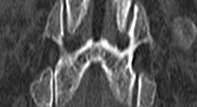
CT close-up of L4, coronal slice.
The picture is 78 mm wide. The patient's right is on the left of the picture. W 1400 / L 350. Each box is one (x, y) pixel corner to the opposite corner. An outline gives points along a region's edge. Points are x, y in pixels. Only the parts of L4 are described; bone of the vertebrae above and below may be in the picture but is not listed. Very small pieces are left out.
The slice cuts L4 through the left transverse process, both superior articular processes, both laminae with the pars regions and both inferior articular processes.
{"left transverse process of L4": "box (170, 17) to (196, 49)", "right superior articular process of L4": "box (45, 0) to (65, 37)", "left superior articular process of L4": "box (127, 2) to (150, 39)", "right lamina and pars region of L4": "outline 45,26 54,35 60,35 61,37 64,35 64,44 69,52 73,52 89,37 96,40 96,63 89,68 80,89 73,95 65,77 51,70 58,59 59,51 57,46 50,40 43,40 42,33", "left lamina and pars region of L4": "outline 151,30 157,49 151,50 147,45 142,45 134,55 133,66 135,75 130,75 126,78 121,83 117,94 112,98 108,97 106,78 100,66 96,63 96,40 105,37 122,50 127,46 129,37 143,39", "right inferior articular process of L4": "box (50, 70) to (73, 106)", "left inferior articular process of L4": "box (114, 73) to (137, 106)"}